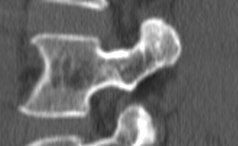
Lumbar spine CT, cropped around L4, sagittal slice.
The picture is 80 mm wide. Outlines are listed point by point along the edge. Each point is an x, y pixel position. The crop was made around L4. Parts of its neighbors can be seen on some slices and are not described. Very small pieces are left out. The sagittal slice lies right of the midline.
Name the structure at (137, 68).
The right lamina and pars region of L4.
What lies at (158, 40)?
The right superior articular process of L4.
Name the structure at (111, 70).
The right pedicle of L4.
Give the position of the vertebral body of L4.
Outline 40,31 101,38 106,51 98,65 97,93 86,118 31,118 17,111 42,69 35,49 28,45 30,36.
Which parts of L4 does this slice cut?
The vertebral body, the right pedicle, the right superior articular process and the right lamina and pars region.